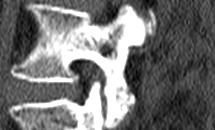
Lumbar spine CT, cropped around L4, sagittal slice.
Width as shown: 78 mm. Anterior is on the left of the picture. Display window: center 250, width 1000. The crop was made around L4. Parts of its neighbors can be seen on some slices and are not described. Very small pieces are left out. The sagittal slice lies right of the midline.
Of L4, the slice shows the vertebral body, the right pedicle, the right superior articular process, the right lamina and pars region and the right inferior articular process.